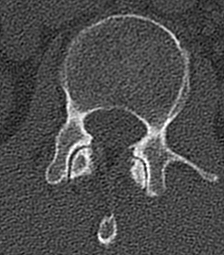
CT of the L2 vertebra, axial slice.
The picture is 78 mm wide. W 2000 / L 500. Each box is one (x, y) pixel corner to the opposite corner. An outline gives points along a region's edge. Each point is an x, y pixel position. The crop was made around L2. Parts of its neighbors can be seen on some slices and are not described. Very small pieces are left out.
- The slice cuts L2 through the vertebral body, both pedicles, the left transverse process, both superior articular processes and the left lamina and pars region.
- Widths on this slice: right pedicle about 7 mm, left pedicle about 8 mm.
- On this slice the pedicles lie about 20 mm apart.
Position of the vertebral body of L2: box (59, 12) to (191, 126).
The right pedicle of L2 is at box (60, 106) to (89, 131).
Left pedicle of L2: box (143, 123) to (168, 143).
Position of the left transverse process of L2: outline 168,147 203,169 218,175 219,180 216,183 210,183 203,180 194,170 186,165 179,162 170,162 167,156.
Right superior articular process of L2: box (44, 130) to (93, 185).
Position of the left superior articular process of L2: box (132, 140) to (167, 198).
Position of the left lamina and pars region of L2: outline 143,137 150,140 154,140 157,142 167,143 168,148 165,151 160,149 156,149 152,145 144,140 140,140.